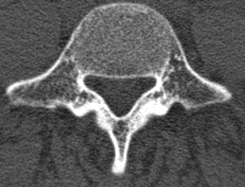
CT of the L5 vertebra, three planes.
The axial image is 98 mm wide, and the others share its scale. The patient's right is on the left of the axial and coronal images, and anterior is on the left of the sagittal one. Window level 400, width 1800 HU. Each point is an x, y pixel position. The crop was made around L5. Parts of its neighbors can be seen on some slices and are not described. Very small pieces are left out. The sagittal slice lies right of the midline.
Image 1, axial, parts of L5: vertebral body of L5 at (118, 40); right pedicle of L5 at (60, 75); left pedicle of L5 at (183, 75); right transverse process of L5 at (36, 91); left transverse process of L5 at (212, 92); right lamina and pars region of L5 at (81, 101); left lamina and pars region of L5 at (156, 102); spinous process of L5 at (121, 144).
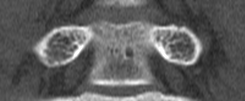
Image 2, coronal, parts of L5: vertebral body of L5 at (123, 51); right pedicle of L5 at (60, 46); left pedicle of L5 at (181, 46).
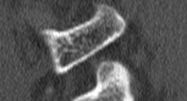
Image 3, sagittal, parts of L5: vertebral body of L5 at (52, 39); right pedicle of L5 at (75, 40); right superior articular process of L5 at (106, 19); right lamina and pars region of L5 at (96, 41).
- The bony canal measures about 14 mm from front to back in the midline.